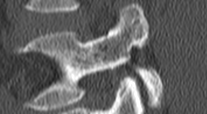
CT close-up of L5, sagittal slice.
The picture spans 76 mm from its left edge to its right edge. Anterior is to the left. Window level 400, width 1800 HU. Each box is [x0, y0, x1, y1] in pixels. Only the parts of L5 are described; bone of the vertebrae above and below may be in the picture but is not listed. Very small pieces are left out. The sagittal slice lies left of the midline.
Parts of L5 on this slice: the vertebral body, the left pedicle, the left superior articular process, the left lamina and pars region and the left inferior articular process.
Position of the vertebral body of L5: box [12, 30, 86, 112].
Left pedicle of L5: box [80, 35, 105, 78].
Left superior articular process of L5: box [107, 4, 150, 39].
The left lamina and pars region of L5 appears in 2 pieces: box [104, 34, 149, 69]; box [133, 66, 158, 74].
Position of the left inferior articular process of L5: box [138, 73, 163, 109].